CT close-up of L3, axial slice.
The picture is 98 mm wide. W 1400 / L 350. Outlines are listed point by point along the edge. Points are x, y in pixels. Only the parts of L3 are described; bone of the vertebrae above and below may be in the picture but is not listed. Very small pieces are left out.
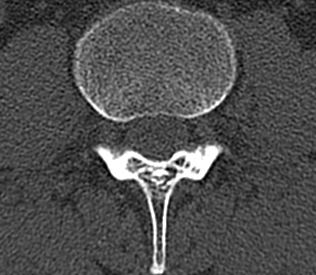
Of L3, the slice shows the vertebral body, both laminae and the spinous process.
{"vertebral body of L3": "outline (140, 0) (204, 9) (236, 36) (239, 75) (215, 113) (117, 124) (80, 98) (70, 74) (73, 42) (101, 15)", "right lamina of L3": "outline (99, 147) (111, 148) (116, 152) (131, 148) (157, 160) (158, 192) (142, 190) (133, 181) (114, 180) (94, 150)", "left lamina of L3": "outline (206, 144) (220, 145) (224, 152) (202, 181) (184, 180) (173, 190) (158, 192) (157, 160)", "spinous process of L3": "outline (174, 189) (168, 215) (167, 269) (161, 274) (152, 274) (149, 272) (152, 255) (151, 225) (143, 190) (161, 192)"}